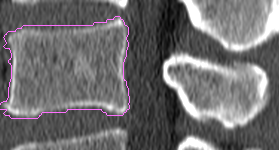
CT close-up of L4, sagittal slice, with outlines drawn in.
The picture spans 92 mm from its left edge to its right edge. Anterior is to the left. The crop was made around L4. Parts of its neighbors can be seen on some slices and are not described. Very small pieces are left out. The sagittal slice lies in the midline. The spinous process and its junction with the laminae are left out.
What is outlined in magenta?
The vertebral body of L4.